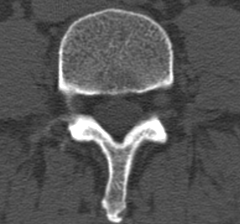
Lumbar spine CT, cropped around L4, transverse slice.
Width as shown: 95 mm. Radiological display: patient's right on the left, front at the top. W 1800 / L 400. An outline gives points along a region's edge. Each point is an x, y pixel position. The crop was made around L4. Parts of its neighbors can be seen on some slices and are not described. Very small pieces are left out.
Of L4, the slice shows the vertebral body, both laminae and the spinous process.
Position of the vertebral body of L4: outline 107,6 144,12 166,28 176,56 173,86 115,98 58,90 56,59 63,32 78,16.
Position of the right lamina of L4: outline 76,113 89,114 94,117 118,141 118,161 107,163 101,150 93,142 72,141 67,132 69,124 62,119.
Left lamina of L4: outline 152,113 158,114 166,127 168,134 167,143 144,143 136,153 133,161 118,160 118,142 136,123 141,119 147,118.
The spinous process of L4 is at outline 124,159 133,161 129,176 126,210 121,215 123,221 120,223 112,223 106,219 100,200 108,179 108,163.